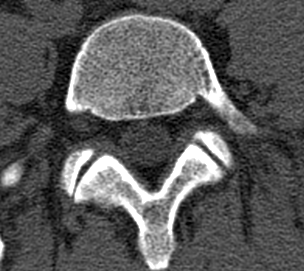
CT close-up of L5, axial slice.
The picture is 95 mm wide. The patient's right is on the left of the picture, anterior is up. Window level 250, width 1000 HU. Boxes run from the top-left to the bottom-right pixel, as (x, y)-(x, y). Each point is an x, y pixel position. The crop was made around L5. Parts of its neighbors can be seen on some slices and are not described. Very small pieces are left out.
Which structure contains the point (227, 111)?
The left pedicle of L5.
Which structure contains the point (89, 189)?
The right inferior articular process of L5.
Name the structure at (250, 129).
The left transverse process of L5.
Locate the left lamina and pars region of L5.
Box (154, 148)-(200, 201).